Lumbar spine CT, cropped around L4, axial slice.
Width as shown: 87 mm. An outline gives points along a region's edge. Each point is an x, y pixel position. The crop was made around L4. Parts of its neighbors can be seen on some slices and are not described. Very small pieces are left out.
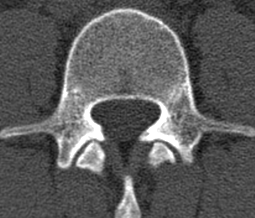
Findings: Of L4, the slice shows the vertebral body, both pedicles, both transverse processes, both superior articular processes and both laminae with the pars regions. Widths on this slice: right pedicle about 12 mm, left pedicle about 13 mm.
Vertebral body of L4: outline (116, 7) (146, 11) (176, 31) (187, 53) (192, 85) (156, 103) (97, 104) (63, 85) (64, 64) (76, 34) (91, 18).
Right pedicle of L4: outline (63, 85) (96, 102) (91, 119) (55, 120) (52, 113) (59, 102).
Position of the left pedicle of L4: outline (187, 85) (193, 87) (198, 113) (195, 116) (159, 115) (159, 108) (154, 103).
The right transverse process of L4 is at outline (52, 115) (56, 120) (51, 134) (29, 135) (12, 139) (0, 138) (0, 131) (5, 127) (35, 122).
Left transverse process of L4: outline (198, 111) (217, 119) (252, 125) (254, 127) (254, 136) (202, 134) (195, 125) (195, 115).
The right superior articular process of L4 is at outline (92, 120) (102, 127) (103, 141) (88, 142) (76, 155) (69, 169) (58, 169) (55, 163) (58, 143) (74, 128).
The left superior articular process of L4 is at outline (158, 121) (189, 138) (194, 145) (194, 163) (182, 163) (179, 153) (167, 143) (151, 142) (151, 128).
Position of the right lamina and pars region of L4: outline (92, 118) (94, 120) (75, 128) (57, 145) (51, 135) (56, 120).
Left lamina and pars region of L4, in 2 parts: outline (153, 124) (150, 135) (151, 142) (139, 142) (139, 136); outline (159, 115) (195, 116) (195, 124) (202, 133) (199, 144) (194, 147) (181, 132) (172, 129) (162, 121) (156, 122).